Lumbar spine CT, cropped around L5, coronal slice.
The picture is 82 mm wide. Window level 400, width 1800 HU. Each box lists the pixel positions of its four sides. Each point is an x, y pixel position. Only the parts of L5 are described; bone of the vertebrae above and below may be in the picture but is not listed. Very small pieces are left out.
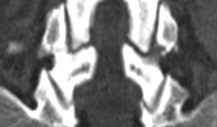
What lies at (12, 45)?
The right transverse process of L5.
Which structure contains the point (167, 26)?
The left superior articular process of L5.
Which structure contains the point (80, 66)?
The right lamina and pars region of L5.
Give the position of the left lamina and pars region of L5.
Box left=120, top=44, right=165, bottom=88; box left=154, top=49, right=178, bottom=56.